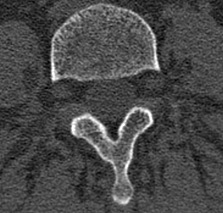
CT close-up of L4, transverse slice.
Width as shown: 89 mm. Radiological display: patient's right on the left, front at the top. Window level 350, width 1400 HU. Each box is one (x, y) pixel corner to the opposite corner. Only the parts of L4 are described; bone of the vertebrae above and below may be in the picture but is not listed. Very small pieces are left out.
The vertebral body of L4 is at box (50, 2) to (159, 82).
Position of the right lamina of L4: box (69, 112) to (117, 156).
The left lamina of L4 is at box (116, 106) to (154, 154).
The spinous process of L4 is at box (100, 152) to (135, 206).
Of L4, the slice shows the vertebral body, both laminae and the spinous process.